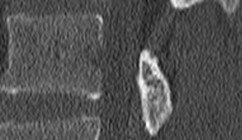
Lumbar spine CT, cropped around L2, sagittal slice.
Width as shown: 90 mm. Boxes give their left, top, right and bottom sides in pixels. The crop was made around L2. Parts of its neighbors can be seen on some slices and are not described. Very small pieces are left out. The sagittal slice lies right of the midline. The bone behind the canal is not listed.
The slice cuts L2 through the vertebral body and the right inferior articular process. Body height: about 31 mm anterior, 29 mm central, 33 mm posterior.
Position of the vertebral body of L2: box left=0, top=12, right=105, bottom=101.
Position of the right inferior articular process of L2: box left=142, top=117, right=161, bottom=136.